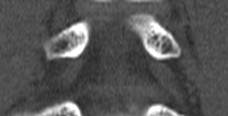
CT of the L4 vertebra, coronal slice.
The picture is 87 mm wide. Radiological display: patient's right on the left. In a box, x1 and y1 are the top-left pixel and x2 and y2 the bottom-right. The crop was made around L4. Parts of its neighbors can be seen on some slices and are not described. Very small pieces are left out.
Parts of L4 on this slice: the vertebral body and both pedicles. Widths on this slice: right pedicle about 13 mm, left pedicle about 12 mm. The interpedicular distance on this slice is about 22 mm.
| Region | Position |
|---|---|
| vertebral body of L4 | box x1=121 y1=13 x2=160 y2=34 |
| right pedicle of L4 | box x1=46 y1=23 x2=89 y2=60 |
| left pedicle of L4 | box x1=141 y1=25 x2=183 y2=60 |